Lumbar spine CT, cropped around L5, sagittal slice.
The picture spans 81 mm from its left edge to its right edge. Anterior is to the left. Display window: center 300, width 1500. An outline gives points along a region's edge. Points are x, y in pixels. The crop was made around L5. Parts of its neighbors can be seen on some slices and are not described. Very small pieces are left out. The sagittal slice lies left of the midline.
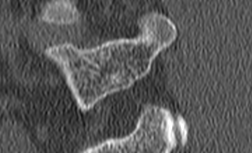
Of L5, the slice shows the vertebral body, the left pedicle, the left superior articular process, the left lamina and pars region and the left inferior articular process.
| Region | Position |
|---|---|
| vertebral body of L5 | outline (47, 41) (78, 41) (80, 46) (90, 48) (96, 83) (92, 95) (96, 100) (86, 114) (76, 110) (75, 93) (62, 84) (63, 74) (56, 71) (59, 68) (51, 66) (53, 61) (41, 55) (41, 48) (37, 45) |
| left pedicle of L5 | outline (117, 38) (126, 39) (126, 86) (92, 104) (96, 83) (88, 50) |
| left superior articular process of L5 | outline (151, 13) (167, 15) (178, 27) (178, 38) (172, 46) (159, 52) (152, 51) (152, 46) (134, 39) (138, 30) (135, 21) (139, 16) |
| left lamina and pars region of L5 | outline (130, 38) (153, 46) (152, 50) (159, 54) (148, 76) (138, 82) (126, 82) (126, 39) |
| left inferior articular process of L5 | outline (179, 113) (184, 119) (186, 119) (189, 128) (186, 146) (179, 144) (180, 133) (175, 127) (177, 122) (175, 114) (176, 115) |